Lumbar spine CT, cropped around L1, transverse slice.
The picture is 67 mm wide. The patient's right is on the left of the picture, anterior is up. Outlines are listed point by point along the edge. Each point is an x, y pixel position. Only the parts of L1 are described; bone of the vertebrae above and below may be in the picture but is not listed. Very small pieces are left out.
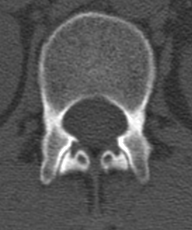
The slice cuts L1 through the vertebral body, both pedicles, both superior articular processes and both laminae with the pars regions. Width of the left pedicle on this slice: about 6 mm.
Position of the vertebral body of L1: outline (84, 10) (124, 17) (150, 39) (158, 76) (146, 106) (121, 112) (94, 99) (67, 114) (42, 107) (40, 46) (60, 23).
Right pedicle of L1: outline (43, 107) (66, 112) (63, 124) (45, 126).
Left pedicle of L1: outline (141, 106) (146, 106) (144, 126) (128, 126) (122, 111) (135, 110).
Right superior articular process of L1: outline (59, 130) (66, 130) (76, 140) (58, 162) (55, 179) (43, 184) (39, 180) (43, 149) (47, 140).
The left superior articular process of L1 is at outline (126, 132) (134, 134) (140, 146) (148, 154) (150, 168) (150, 181) (148, 182) (142, 183) (135, 176) (131, 170) (129, 159) (117, 145) (117, 137).
Position of the right lamina and pars region of L1: outline (62, 124) (65, 130) (60, 130) (54, 134) (47, 141) (42, 151) (41, 140) (45, 126).
The left lamina and pars region of L1 is at outline (127, 125) (129, 126) (144, 126) (143, 128) (144, 134) (147, 137) (148, 142) (151, 145) (151, 153) (148, 155) (140, 147) (136, 138) (132, 133) (130, 132) (124, 133) (127, 128).